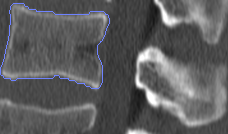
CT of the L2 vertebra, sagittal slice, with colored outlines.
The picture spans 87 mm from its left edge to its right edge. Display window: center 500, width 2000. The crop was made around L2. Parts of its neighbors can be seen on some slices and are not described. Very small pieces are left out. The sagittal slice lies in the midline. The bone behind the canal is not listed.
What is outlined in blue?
The vertebral body of L2.